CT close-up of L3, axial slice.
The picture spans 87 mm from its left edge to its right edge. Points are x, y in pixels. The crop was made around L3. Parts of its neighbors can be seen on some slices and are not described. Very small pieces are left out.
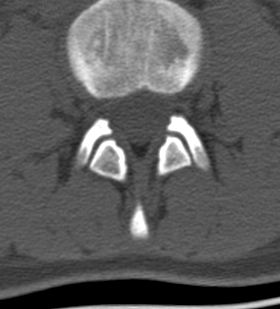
Parts of L3 on this slice: both laminae, both inferior articular processes and the spinous process.
The right lamina of L3 is at (117, 168).
Position of the left lamina of L3: (166, 164).
Position of the right inferior articular process of L3: (99, 159).
Left inferior articular process of L3: (176, 147).
Spinous process of L3: (139, 228).